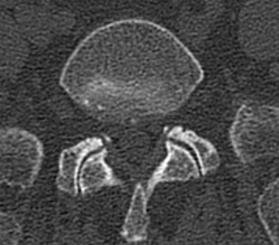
CT of the L5 vertebra, transverse slice.
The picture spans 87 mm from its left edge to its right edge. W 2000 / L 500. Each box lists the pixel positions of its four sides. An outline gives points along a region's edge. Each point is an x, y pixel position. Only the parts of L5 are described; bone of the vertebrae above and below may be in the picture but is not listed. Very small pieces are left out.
The vertebral body of L5 is at box left=59, top=18, right=204, bottom=107.
Right lamina of L5: outline (105, 161) (109, 164) (112, 173) (126, 185) (121, 185) (119, 187) (105, 187) (98, 190) (101, 184).
Left lamina of L5: outline (167, 158) (183, 180) (160, 182) (148, 196) (137, 194) (136, 186) (143, 185) (145, 189) (157, 166).
Right inferior articular process of L5: box left=78, top=149, right=107, bottom=195.
The left inferior articular process of L5 is at box left=165, top=140, right=199, bottom=180.
Spinous process of L5: box left=118, top=194, right=151, bottom=243.
Findings: Parts of L5 on this slice: the vertebral body, both laminae, both inferior articular processes and the spinous process.